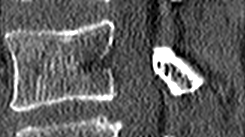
CT of the L4 vertebra, sagittal slice.
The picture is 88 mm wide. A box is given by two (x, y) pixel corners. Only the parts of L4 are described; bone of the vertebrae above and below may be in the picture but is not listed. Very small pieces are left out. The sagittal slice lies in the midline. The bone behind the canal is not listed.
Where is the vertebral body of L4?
Box (1, 17)-(118, 111).
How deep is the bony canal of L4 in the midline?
Midline anteroposterior diameter of the bony canal: about 14 mm.